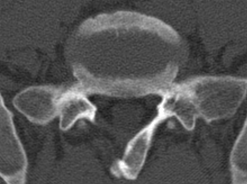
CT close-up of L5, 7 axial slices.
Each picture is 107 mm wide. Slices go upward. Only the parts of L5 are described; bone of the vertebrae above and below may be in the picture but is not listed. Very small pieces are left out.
Image 1, axial, parts of L5: the vertebral body.
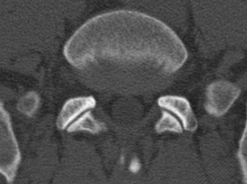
Image 2, axial, parts of L5: the vertebral body, both laminae and both inferior articular processes.
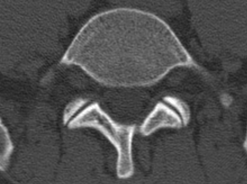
Image 3, axial, parts of L5: the vertebral body, both pedicles, the right transverse process, both laminae with the pars regions, both inferior articular processes and the spinous process.
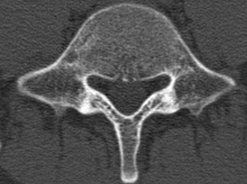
Image 4, axial, parts of L5: the vertebral body, both pedicles, both transverse processes, both laminae with the pars regions and the spinous process.
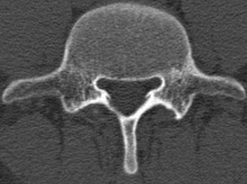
Image 5, axial, parts of L5: the vertebral body, both pedicles, both transverse processes, both laminae with the pars regions and the spinous process.
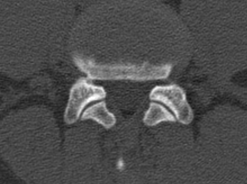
Image 6, axial, parts of L5: the vertebral body, both pedicles and both superior articular processes.
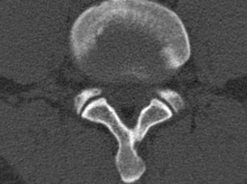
Image 7, axial, parts of L5: both superior articular processes.
Summary: Midline anteroposterior diameter of the bony canal: about 13 mm. The body is about 60 mm wide and 33 mm deep at mid-height.